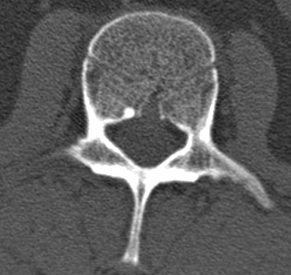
CT close-up of L2, transverse slice.
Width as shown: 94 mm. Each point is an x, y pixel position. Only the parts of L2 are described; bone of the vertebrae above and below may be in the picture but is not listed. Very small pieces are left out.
- The slice cuts L2 through the vertebral body, both pedicles, the left transverse process, both laminae with the pars regions and the spinous process.
- On this slice the right pedicle is about 7 mm wide and the left pedicle about 9 mm.
- On this slice the pedicles lie about 25 mm apart.
Position of the vertebral body of L2: (147, 63).
Right pedicle of L2: (96, 127).
Left pedicle of L2: (198, 136).
Left transverse process of L2: (238, 173).
The right lamina and pars region of L2 is at (111, 161).
Left lamina and pars region of L2: (185, 165).
Spinous process of L2: (131, 255).